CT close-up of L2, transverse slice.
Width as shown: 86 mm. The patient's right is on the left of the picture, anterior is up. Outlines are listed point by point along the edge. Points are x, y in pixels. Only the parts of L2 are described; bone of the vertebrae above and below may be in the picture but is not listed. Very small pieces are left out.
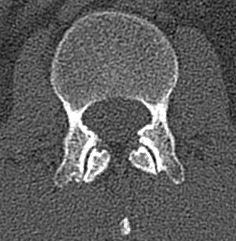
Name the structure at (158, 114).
The left pedicle of L2.
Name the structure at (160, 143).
The left superior articular process of L2.
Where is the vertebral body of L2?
Outline (104, 10) (146, 18) (171, 41) (180, 72) (167, 106) (146, 108) (114, 98) (84, 114) (65, 112) (49, 84) (54, 49) (79, 17).